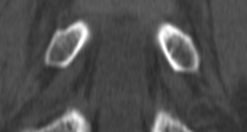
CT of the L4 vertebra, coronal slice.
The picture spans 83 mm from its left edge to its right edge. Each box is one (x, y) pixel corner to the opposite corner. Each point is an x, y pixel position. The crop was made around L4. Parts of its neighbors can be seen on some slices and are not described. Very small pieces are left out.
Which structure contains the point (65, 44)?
The right pedicle of L4.
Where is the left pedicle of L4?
Box (156, 22) to (200, 74).
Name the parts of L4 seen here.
Both pedicles.
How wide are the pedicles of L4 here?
Widths on this slice: right pedicle about 12 mm, left pedicle about 12 mm.